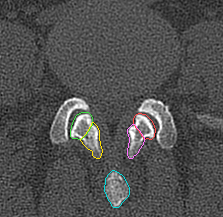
CT close-up of L4, transverse slice, with outlines drawn in.
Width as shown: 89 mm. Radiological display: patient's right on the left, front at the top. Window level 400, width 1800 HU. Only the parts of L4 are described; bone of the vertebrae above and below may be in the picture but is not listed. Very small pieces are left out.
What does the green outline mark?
The right inferior articular process of L4.
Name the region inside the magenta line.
The left lamina of L4.
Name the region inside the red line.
The left inferior articular process of L4.
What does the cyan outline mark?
The spinous process of L4.
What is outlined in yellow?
The right lamina of L4.